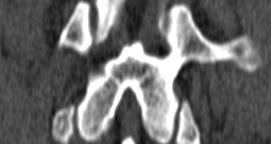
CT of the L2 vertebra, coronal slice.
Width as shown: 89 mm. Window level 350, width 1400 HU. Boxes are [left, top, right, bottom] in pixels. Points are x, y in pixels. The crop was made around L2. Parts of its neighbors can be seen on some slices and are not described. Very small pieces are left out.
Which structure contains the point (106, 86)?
The right lamina and pars region of L2.
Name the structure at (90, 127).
The right inferior articular process of L2.
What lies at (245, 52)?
The left transverse process of L2.
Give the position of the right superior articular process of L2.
Box [62, 0, 95, 52].
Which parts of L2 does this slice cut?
The left transverse process, both superior articular processes, both laminae with the pars regions and both inferior articular processes.